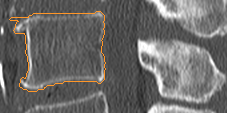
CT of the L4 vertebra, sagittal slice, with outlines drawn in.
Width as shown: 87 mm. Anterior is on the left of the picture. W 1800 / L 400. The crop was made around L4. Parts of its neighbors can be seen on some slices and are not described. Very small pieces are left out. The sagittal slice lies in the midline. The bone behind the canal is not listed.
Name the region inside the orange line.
The vertebral body of L4.